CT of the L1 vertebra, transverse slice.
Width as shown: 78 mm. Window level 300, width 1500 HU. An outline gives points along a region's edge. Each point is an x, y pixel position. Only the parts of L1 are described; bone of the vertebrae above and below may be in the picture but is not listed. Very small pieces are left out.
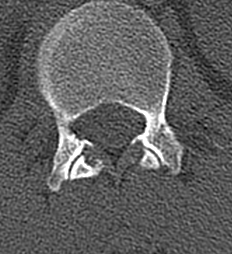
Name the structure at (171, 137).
The left lamina and pars region of L1.
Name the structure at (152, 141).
The left superior articular process of L1.
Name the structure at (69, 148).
The right superior articular process of L1.
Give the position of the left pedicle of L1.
Outline 162,105 167,106 166,118 170,129 146,128 143,114.